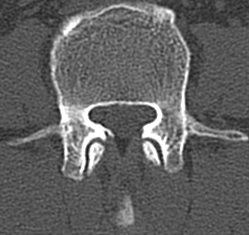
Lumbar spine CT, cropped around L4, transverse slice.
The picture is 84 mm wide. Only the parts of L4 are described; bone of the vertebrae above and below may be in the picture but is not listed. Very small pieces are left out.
- The slice cuts L4 through the vertebral body, both pedicles, both transverse processes, both superior articular processes and both laminae with the pars regions.
- Widths on this slice: right pedicle about 11 mm, left pedicle about 11 mm.
- The interpedicular distance on this slice is about 22 mm.